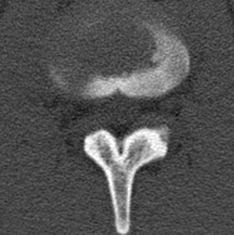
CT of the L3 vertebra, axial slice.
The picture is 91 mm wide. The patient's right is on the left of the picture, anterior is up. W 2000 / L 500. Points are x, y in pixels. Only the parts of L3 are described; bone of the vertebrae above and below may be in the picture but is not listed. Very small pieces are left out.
The slice cuts L3 through the vertebral body, both laminae and the spinous process.
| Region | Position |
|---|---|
| vertebral body of L3 | (172, 63) |
| right lamina of L3 | (101, 146) |
| left lamina of L3 | (144, 145) |
| spinous process of L3 | (120, 186) |